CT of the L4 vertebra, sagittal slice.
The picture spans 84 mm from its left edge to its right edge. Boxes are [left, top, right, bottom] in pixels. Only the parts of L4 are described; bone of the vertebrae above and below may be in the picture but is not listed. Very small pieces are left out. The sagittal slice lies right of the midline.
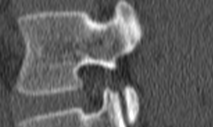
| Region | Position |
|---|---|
| vertebral body of L4 | box [14, 9, 94, 96] |
| right pedicle of L4 | box [86, 19, 107, 68] |
| right superior articular process of L4 | box [107, 0, 145, 49] |
| right lamina and pars region of L4 | box [105, 22, 134, 70]; box [123, 84, 138, 93] |
| right inferior articular process of L4 | box [123, 90, 141, 125] |
The slice cuts L4 through the vertebral body, the right pedicle, the right superior articular process, the right lamina and pars region and the right inferior articular process.